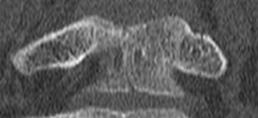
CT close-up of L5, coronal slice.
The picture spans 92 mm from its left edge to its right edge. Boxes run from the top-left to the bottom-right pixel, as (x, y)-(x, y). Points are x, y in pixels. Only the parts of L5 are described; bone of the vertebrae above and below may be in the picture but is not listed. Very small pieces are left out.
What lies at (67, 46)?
The right pedicle of L5.
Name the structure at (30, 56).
The right transverse process of L5.
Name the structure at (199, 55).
The left pedicle of L5.
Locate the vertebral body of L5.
Box (78, 16)-(191, 99).
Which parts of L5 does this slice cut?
The vertebral body, both pedicles and the right transverse process.